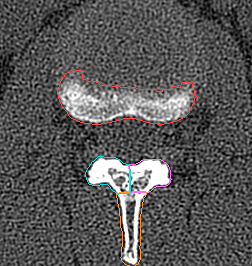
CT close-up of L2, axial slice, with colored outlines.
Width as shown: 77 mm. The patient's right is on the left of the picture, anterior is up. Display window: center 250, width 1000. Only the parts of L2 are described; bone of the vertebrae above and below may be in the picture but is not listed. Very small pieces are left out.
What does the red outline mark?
The vertebral body of L2.
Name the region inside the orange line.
The spinous process of L2.
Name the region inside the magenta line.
The left lamina of L2.
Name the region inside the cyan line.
The right lamina of L2.